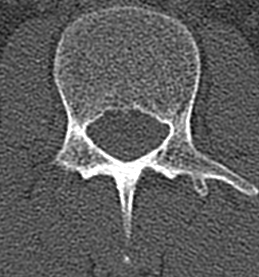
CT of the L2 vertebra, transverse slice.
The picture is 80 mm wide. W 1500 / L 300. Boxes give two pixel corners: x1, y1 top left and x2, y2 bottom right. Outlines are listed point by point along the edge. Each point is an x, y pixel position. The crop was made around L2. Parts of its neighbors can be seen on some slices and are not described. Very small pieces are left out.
The slice cuts L2 through the vertebral body, both pedicles, the left transverse process, both laminae with the pars regions and the spinous process. On this slice the pedicles lie about 24 mm apart.
Vertebral body of L2: box x1=52 y1=5 x2=202 y2=127.
The right pedicle of L2 is at box x1=62 y1=124 x2=98 y2=148.
Position of the left pedicle of L2: box x1=157 y1=124 x2=199 y2=152.
Left transverse process of L2: outline 204,156 228,166 258,187 258,195 242,195 225,183 210,179.
The right lamina and pars region of L2 is at box x1=53 y1=147 x2=128 y2=188.
The left lamina and pars region of L2 is at box x1=126 y1=148 x2=210 y2=197.
Spinous process of L2: box x1=116 y1=186 x2=136 y2=236.